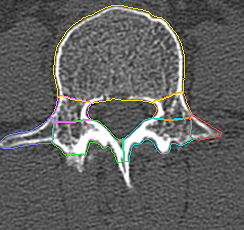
CT of the L4 vertebra, axial slice, with colored outlines.
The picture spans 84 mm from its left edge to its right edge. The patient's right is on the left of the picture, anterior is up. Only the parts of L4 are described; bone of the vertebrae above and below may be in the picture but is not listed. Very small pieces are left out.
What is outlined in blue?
The right transverse process of L4.
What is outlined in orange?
The left pedicle of L4.
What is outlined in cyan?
The left lamina and pars region of L4.
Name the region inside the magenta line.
The right pedicle of L4.
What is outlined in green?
The right lamina and pars region of L4.
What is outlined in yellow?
The vertebral body of L4.
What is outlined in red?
The left transverse process of L4.